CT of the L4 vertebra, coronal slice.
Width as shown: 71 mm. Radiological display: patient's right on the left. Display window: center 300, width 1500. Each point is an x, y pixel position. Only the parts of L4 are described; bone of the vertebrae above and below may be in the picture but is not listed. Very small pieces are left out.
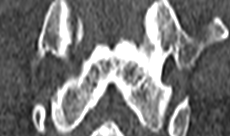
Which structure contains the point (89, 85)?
The right lamina and pars region of L4.
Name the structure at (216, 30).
The left transverse process of L4.
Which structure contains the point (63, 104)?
The right inferior articular process of L4.
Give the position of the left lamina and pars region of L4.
(136, 71).